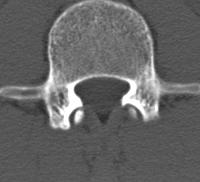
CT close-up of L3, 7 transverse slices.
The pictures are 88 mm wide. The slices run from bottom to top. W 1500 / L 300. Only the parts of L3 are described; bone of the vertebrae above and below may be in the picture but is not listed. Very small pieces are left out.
Image 1, axial, parts of L3: both inferior articular processes.
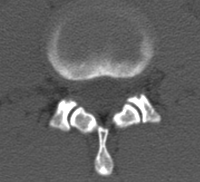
Image 2, axial, parts of L3: both laminae, both inferior articular processes and the spinous process.
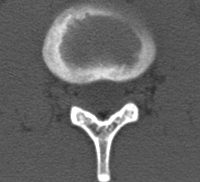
Image 3, axial, parts of L3: the vertebral body, both laminae and the spinous process.
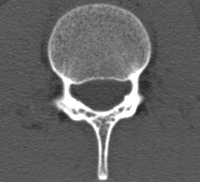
Image 4, axial, parts of L3: the vertebral body, both pedicles, both laminae with the pars regions and the spinous process.
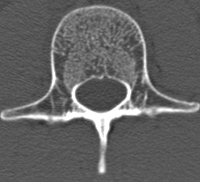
Image 5, axial, parts of L3: the vertebral body, both pedicles, both transverse processes, both laminae with the pars regions and the spinous process.
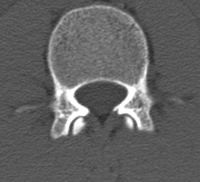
Image 6, axial, parts of L3: the vertebral body, both pedicles, the right transverse process, both superior articular processes and both laminae with the pars regions.
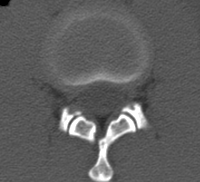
Image 7, axial, parts of L3: the vertebral body and both superior articular processes.
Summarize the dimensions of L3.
Widths on image 6: right pedicle about 10 mm, left pedicle about 11 mm. The interpedicular distance on image 6 is about 21 mm. The body is about 44 mm wide and 33 mm deep at mid-height.